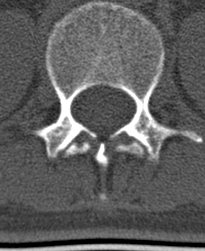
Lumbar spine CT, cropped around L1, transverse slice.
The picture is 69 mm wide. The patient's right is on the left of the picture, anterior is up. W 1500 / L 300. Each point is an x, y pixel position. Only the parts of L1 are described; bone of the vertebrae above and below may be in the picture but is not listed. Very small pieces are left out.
Of L1, the slice shows the vertebral body, both pedicles, the left transverse process, both superior articular processes and both laminae with the pars regions.
Position of the vertebral body of L1: (98, 44).
Right pedicle of L1: (65, 104).
The left pedicle of L1 is at (142, 105).
Left transverse process of L1: (169, 131).
The right superior articular process of L1 is at (67, 130).
The left superior articular process of L1 is at (140, 129).
Position of the right lamina and pars region of L1: (49, 132).
Left lamina and pars region of L1: (158, 131).